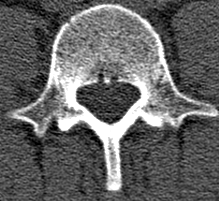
CT of the L4 vertebra, transverse slice.
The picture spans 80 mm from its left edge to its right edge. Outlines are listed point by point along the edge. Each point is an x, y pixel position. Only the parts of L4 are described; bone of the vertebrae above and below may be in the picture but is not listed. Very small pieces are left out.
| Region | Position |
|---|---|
| vertebral body of L4 | outline 102,3 121,4 150,21 172,75 138,87 78,89 47,79 61,25 |
| right pedicle of L4 | outline 47,79 77,88 79,104 38,107 34,103 |
| left pedicle of L4 | outline 166,75 172,76 179,92 175,100 139,101 139,85 |
| right transverse process of L4 | outline 32,103 37,104 38,114 31,122 12,120 6,117 9,111 |
| left transverse process of L4 | outline 178,92 194,100 215,106 218,115 215,117 189,116 177,122 175,98 |
| right lamina and pars region of L4 | outline 79,104 86,106 101,120 110,124 110,145 104,146 84,123 76,125 68,132 61,132 54,119 43,137 35,134 30,122 37,115 39,106 |
| left lamina and pars region of L4 | outline 138,100 175,100 178,127 152,128 138,120 122,138 120,146 110,145 110,124 119,120 |
| spinous process of L4 | outline 116,144 120,146 122,187 119,192 108,192 103,149 |
The slice cuts L4 through the vertebral body, both pedicles, both transverse processes, both laminae with the pars regions and the spinous process. On this slice the right pedicle is about 12 mm wide and the left pedicle about 13 mm. On this slice the pedicles lie about 22 mm apart.